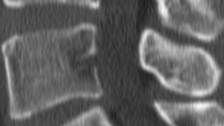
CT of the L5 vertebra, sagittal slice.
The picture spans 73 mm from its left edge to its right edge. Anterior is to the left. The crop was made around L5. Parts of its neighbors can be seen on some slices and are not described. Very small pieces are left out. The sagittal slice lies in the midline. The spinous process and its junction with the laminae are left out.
Findings: Parts of L5 on this slice: the vertebral body.